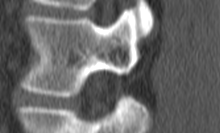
Lumbar spine CT, cropped around L1, sagittal slice.
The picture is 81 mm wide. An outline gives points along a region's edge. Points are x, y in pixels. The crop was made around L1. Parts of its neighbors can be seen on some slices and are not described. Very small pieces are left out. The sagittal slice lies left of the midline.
Vertebral body of L1: outline 29,15 89,18 95,24 88,54 89,76 78,95 68,99 43,97 20,87 32,63 24,22.
Left pedicle of L1: outline 94,25 112,26 115,62 112,71 101,70 88,75 88,53.
Left superior articular process of L1: outline 130,7 135,8 138,14 139,42 121,39 113,29 122,11.
Left lamina and pars region of L1: outline 111,25 119,37 124,40 138,42 139,45 140,59 128,75 117,75 112,71 115,61 115,48.
The slice cuts L1 through the vertebral body, the left pedicle, the left superior articular process and the left lamina and pars region.